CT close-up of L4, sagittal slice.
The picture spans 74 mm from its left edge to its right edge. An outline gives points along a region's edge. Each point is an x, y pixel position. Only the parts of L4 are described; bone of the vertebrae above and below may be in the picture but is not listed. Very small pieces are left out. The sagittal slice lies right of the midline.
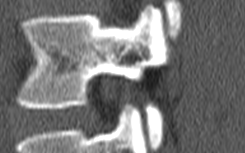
Vertebral body of L4: outline 94,12 101,24 91,52 89,106 16,105 30,64 30,48 19,23 34,14.
Position of the right pedicle of L4: outline 99,25 127,27 130,79 123,75 94,75 91,79 90,51 98,37 95,29.
The right superior articular process of L4 is at outline 147,5 161,9 166,17 165,33 171,49 169,65 159,66 154,54 143,45 133,27 138,13.
Position of the right lamina and pars region of L4: outline 126,26 135,28 140,40 154,53 159,65 143,69 137,81 130,79 128,72 130,37.
Position of the right inferior articular process of L4: outline 146,104 160,104 161,110 165,112 164,144 159,151 151,152 148,147 144,109.
Findings: Parts of L4 on this slice: the vertebral body, the right pedicle, the right superior articular process, the right lamina and pars region and the right inferior articular process.